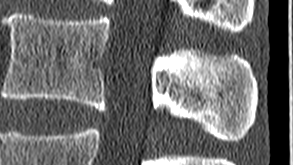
Lumbar spine CT, cropped around L2, sagittal slice.
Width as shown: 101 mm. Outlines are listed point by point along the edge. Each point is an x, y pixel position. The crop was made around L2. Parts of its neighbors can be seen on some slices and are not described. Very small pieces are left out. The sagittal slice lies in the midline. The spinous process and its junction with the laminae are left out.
Position of the vertebral body of L2: outline 15,11 112,16 105,112 74,101 1,97 10,55 2,18.
- Of L2, the slice shows the vertebral body.
- The bony canal measures about 16 mm from front to back in the midline.